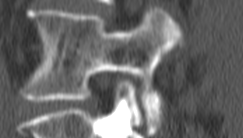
CT close-up of L4, sagittal slice.
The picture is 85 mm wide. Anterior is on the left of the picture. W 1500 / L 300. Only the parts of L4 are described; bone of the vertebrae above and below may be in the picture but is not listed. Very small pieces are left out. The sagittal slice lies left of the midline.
Parts of L4 on this slice: the vertebral body, the left pedicle, the left superior articular process, the left lamina and pars region and the left inferior articular process.